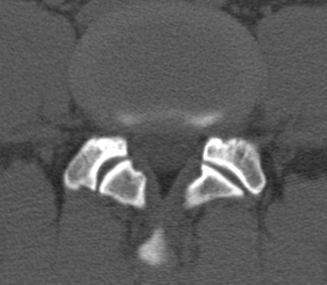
CT of the L4 vertebra, transverse slice.
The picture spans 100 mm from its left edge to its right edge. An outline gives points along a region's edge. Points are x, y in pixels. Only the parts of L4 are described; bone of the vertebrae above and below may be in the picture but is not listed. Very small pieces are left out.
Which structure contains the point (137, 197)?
The right lamina of L4.
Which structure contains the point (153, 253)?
The spinous process of L4.
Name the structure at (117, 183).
The right inferior articular process of L4.
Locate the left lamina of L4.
Outline (200, 176) (198, 188) (207, 203) (186, 211) (183, 205) (184, 187).